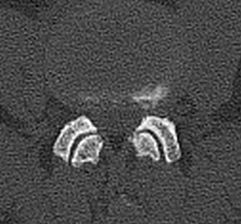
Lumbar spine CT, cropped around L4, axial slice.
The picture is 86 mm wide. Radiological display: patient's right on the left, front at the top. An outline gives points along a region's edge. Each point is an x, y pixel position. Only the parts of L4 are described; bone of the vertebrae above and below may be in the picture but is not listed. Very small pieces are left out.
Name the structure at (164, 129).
The left superior articular process of L4.
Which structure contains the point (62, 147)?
The right superior articular process of L4.
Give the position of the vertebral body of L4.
Outline 167,78 172,84 170,96 161,103 145,109 126,99 123,99 119,103 113,103 108,99 106,101 102,99 98,103 80,99 80,95 86,93 95,95 104,91 107,93 109,91 124,91 134,89 138,85 161,82.